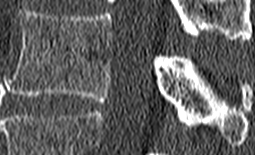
CT of the L2 vertebra, sagittal slice.
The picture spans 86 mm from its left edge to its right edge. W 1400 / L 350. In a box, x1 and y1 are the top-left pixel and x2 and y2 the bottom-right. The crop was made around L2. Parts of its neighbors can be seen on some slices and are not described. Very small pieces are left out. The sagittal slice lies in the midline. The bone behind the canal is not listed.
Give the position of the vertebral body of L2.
Box x1=0 y1=11 x2=114 y2=104.
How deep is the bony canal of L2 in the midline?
Midline anteroposterior diameter of the bony canal: about 15 mm.